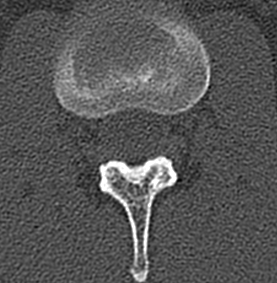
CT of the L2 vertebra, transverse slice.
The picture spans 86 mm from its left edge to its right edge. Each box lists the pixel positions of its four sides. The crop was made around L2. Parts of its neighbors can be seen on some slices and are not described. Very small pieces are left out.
The slice cuts L2 through the vertebral body, both laminae and the spinous process.
{"vertebral body of L2": "box left=49, top=15, right=211, bottom=120", "right lamina of L2": "box left=98, top=160, right=139, bottom=199", "left lamina of L2": "box left=137, top=155, right=179, bottom=195", "spinous process of L2": "box left=115, top=195, right=156, bottom=282"}